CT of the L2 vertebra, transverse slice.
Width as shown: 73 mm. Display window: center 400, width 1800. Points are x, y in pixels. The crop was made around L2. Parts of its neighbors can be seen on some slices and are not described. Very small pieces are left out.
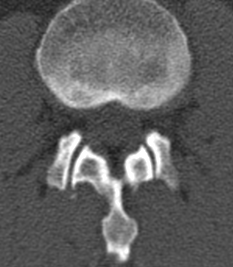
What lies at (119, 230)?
The spinous process of L2.
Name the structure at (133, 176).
The left lamina of L2.
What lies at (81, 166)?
The right inferior articular process of L2.
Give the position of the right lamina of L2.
(99, 177).
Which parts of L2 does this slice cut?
Both laminae, both inferior articular processes and the spinous process.